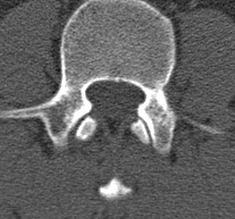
CT close-up of L2, 5 transverse slices.
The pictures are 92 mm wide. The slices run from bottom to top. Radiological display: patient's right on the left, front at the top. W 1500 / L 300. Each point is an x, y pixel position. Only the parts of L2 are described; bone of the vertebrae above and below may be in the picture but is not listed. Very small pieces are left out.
Image 1, axial, parts of L2: right inferior articular process of L2 at (85, 130); left inferior articular process of L2 at (139, 129); spinous process of L2 at (112, 190).
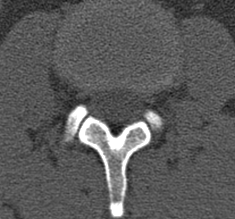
Image 2, axial, parts of L2: right lamina of L2 at (101, 140); left lamina of L2 at (133, 137); right inferior articular process of L2 at (83, 132); spinous process of L2 at (115, 166).
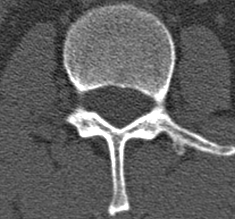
Image 3, axial, parts of L2: vertebral body of L2 at (123, 45); left pedicle of L2 at (159, 109); left transverse process of L2 at (194, 140); right lamina of L2 at (89, 124); left lamina and pars region of L2 at (147, 127); spinous process of L2 at (119, 202).
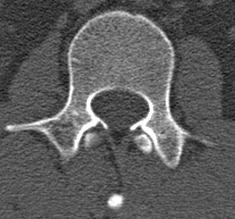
Image 4, axial, parts of L2: vertebral body of L2 at (116, 50); right pedicle of L2 at (77, 103); left pedicle of L2 at (157, 107); right transverse process of L2 at (44, 125); right superior articular process of L2 at (68, 147); left superior articular process of L2 at (170, 156); right lamina and pars region of L2 at (61, 127); left lamina and pars region of L2 at (169, 126).
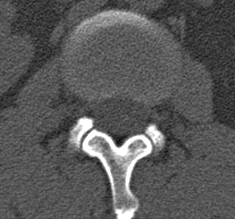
Image 5, axial, parts of L2: vertebral body of L2 at (108, 18); right superior articular process of L2 at (83, 124); left superior articular process of L2 at (157, 137).
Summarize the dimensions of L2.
Summary: Widths on image 4: right pedicle about 10 mm, left pedicle about 8 mm. The interpedicular distance on image 4 is about 22 mm. The body is about 42 mm wide and 30 mm deep at mid-height.